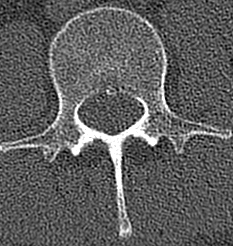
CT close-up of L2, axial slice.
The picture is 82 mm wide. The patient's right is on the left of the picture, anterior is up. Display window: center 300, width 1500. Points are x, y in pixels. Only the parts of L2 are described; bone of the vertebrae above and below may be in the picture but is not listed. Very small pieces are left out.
Findings: Of L2, the slice shows the vertebral body, both pedicles, both transverse processes, both laminae with the pars regions and the spinous process. On this slice the left pedicle is about 9 mm wide.
Vertebral body of L2: (108, 50).
The right pedicle of L2 is at (67, 114).
The left pedicle of L2 is at (156, 108).
Right transverse process of L2: (33, 140).
Left transverse process of L2: (191, 127).
Right lamina and pars region of L2: (75, 139).
Left lamina and pars region of L2: (151, 131).
Position of the spinous process of L2: (125, 230).